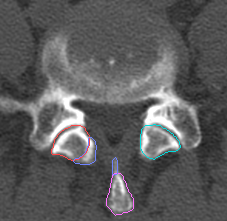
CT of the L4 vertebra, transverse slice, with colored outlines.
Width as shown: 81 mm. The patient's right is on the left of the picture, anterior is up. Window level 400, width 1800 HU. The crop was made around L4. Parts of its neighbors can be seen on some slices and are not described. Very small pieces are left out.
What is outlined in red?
The right inferior articular process of L4.
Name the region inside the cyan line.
The left inferior articular process of L4.
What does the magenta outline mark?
The spinous process of L4.
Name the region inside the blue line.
The right lamina of L4.